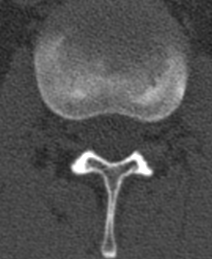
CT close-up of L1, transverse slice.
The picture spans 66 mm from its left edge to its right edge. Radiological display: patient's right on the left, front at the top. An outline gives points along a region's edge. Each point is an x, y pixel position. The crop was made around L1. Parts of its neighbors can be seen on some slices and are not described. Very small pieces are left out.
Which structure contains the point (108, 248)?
The spinous process of L1.
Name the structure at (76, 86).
The vertebral body of L1.
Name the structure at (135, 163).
The left lamina of L1.
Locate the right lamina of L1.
Outline (87, 149) (110, 160) (109, 186) (104, 186) (98, 175) (77, 176) (71, 172) (71, 163).
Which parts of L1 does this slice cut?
The vertebral body, both laminae and the spinous process.